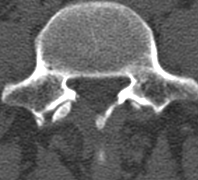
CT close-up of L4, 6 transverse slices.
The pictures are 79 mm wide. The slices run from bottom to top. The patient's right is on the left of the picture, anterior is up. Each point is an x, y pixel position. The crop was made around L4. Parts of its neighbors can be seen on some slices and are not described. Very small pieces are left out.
Image 1, axial, parts of L4: right inferior articular process of L4 at (63, 110).
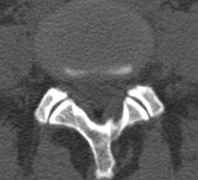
Image 2, axial, parts of L4: right lamina of L4 at (77, 120); left lamina of L4 at (110, 126); right inferior articular process of L4 at (60, 114); left inferior articular process of L4 at (137, 112); spinous process of L4 at (100, 144).
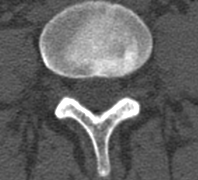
Image 3, axial, parts of L4: vertebral body of L4 at (95, 38); right lamina of L4 at (68, 107); left lamina of L4 at (126, 108); spinous process of L4 at (100, 137).
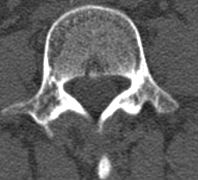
Image 4, axial, parts of L4: vertebral body of L4 at (93, 40); right pedicle of L4 at (52, 86); left pedicle of L4 at (142, 83); right transverse process of L4 at (26, 107); left transverse process of L4 at (164, 101); right superior articular process of L4 at (53, 110); right lamina and pars region of L4 at (72, 103); left lamina and pars region of L4 at (133, 105).
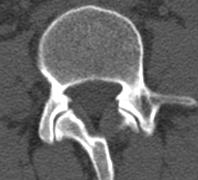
Image 5, axial, parts of L4: vertebral body of L4 at (88, 43); right pedicle of L4 at (55, 89); left pedicle of L4 at (135, 84); left transverse process of L4 at (157, 99); right superior articular process of L4 at (59, 103); left superior articular process of L4 at (130, 102).
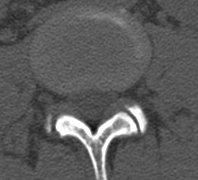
Image 6, axial, parts of L4: vertebral body of L4 at (116, 16); right superior articular process of L4 at (48, 122); left superior articular process of L4 at (136, 110).
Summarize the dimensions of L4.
Widths on image 4: right pedicle about 9 mm, left pedicle about 8 mm. On image 4 the pedicles lie about 25 mm apart. The bony canal measures about 15 mm from front to back in the midline. The vertebral body measures about 41 mm across at its waist and 29 mm from front to back.